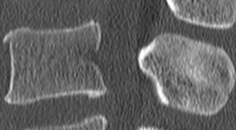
CT of the L4 vertebra, sagittal slice.
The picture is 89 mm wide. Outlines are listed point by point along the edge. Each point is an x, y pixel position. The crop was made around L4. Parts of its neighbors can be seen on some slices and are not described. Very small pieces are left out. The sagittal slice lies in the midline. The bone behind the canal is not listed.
Parts of L4 on this slice: the vertebral body. The bony canal measures about 14 mm from front to back in the midline.
{"vertebral body of L4": "outline 93,17 104,29 100,66 108,95 5,104 10,63 1,37 9,29 68,27"}